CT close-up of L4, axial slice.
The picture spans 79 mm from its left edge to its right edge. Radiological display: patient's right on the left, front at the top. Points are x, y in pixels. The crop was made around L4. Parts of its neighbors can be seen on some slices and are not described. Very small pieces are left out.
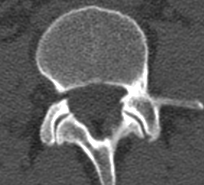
Findings: Parts of L4 on this slice: the vertebral body, both pedicles, the left transverse process and both superior articular processes.
The vertebral body of L4 is at (89, 45).
The right pedicle of L4 is at (59, 89).
Position of the left pedicle of L4: (140, 86).
Position of the left transverse process of L4: (193, 104).
The right superior articular process of L4 is at (47, 134).
Left superior articular process of L4: (144, 108).